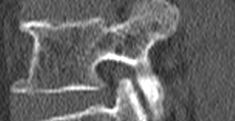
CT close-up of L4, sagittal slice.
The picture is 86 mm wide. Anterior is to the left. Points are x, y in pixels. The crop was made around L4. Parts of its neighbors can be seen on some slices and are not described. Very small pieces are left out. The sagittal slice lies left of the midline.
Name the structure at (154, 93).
The left inferior articular process of L4.
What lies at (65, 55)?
The vertebral body of L4.
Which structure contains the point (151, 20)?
The left superior articular process of L4.
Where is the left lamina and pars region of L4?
(137, 52).